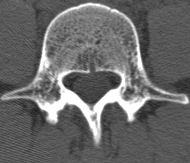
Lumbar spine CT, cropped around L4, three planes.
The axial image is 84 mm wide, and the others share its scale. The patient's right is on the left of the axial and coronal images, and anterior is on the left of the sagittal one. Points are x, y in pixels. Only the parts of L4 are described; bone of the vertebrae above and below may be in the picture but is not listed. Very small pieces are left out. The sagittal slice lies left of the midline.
Image 1, axial, parts of L4: vertebral body of L4 at (90, 37); right pedicle of L4 at (46, 78); left pedicle of L4 at (137, 78); right transverse process of L4 at (23, 93); left transverse process of L4 at (160, 95); right superior articular process of L4 at (51, 118); left superior articular process of L4 at (131, 118); right lamina and pars region of L4 at (47, 100); left lamina and pars region of L4 at (130, 101); spinous process of L4 at (95, 124).
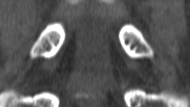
Image 2, coronal, parts of L4: right pedicle of L4 at (48, 44); left pedicle of L4 at (132, 41).
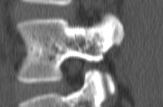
Image 3, sagittal, parts of L4: vertebral body of L4 at (46, 40); left pedicle of L4 at (78, 43); left superior articular process of L4 at (110, 28); left lamina and pars region of L4 at (98, 47); left inferior articular process of L4 at (109, 80).
On image 1 the right pedicle is about 12 mm wide and the left pedicle about 11 mm. The interpedicular distance on image 1 is about 25 mm. The bony canal measures about 12 mm from front to back in the midline.